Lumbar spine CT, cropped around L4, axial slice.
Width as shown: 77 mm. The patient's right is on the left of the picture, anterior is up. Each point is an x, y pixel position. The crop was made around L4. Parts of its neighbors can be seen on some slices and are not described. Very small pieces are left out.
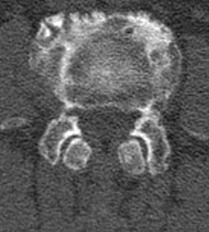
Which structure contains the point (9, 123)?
The right transverse process of L4.
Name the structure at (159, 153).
The left superior articular process of L4.
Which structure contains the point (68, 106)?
The right pedicle of L4.
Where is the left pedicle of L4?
(150, 113).
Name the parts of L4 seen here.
The vertebral body, both pedicles, both transverse processes, both superior articular processes and both laminae with the pars regions.